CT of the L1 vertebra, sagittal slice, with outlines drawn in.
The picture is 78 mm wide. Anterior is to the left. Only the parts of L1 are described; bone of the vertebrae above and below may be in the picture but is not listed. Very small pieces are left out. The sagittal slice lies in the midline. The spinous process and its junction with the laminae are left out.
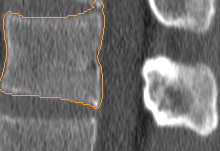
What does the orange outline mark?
The vertebral body of L1.